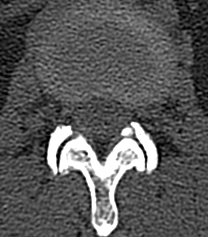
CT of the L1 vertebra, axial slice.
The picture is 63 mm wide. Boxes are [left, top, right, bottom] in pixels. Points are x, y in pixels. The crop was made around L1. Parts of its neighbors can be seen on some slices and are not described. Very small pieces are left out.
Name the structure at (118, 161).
The left lamina of L1.
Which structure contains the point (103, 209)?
The spinous process of L1.
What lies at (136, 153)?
The left inferior articular process of L1.
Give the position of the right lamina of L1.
Box [69, 136, 104, 177].